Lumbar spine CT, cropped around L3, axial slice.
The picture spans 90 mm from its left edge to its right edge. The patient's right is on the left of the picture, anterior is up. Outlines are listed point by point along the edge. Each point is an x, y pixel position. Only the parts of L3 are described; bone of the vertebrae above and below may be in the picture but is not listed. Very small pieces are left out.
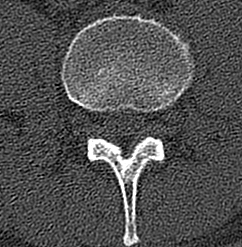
Findings: Of L3, the slice shows the vertebral body, both laminae and the spinous process.
Vertebral body of L3: outline 114,12 156,17 190,41 196,81 176,104 151,113 97,113 67,98 59,78 62,54 82,26.
The right lamina of L3 is at outline 90,137 104,138 122,148 127,175 115,176 107,164 101,161 91,163 86,158 86,141.
Position of the left lamina of L3: outline 147,136 159,138 164,142 165,161 162,164 153,161 140,175 127,175 126,157 133,147.
Spinous process of L3: outline 129,174 140,175 137,194 137,226 140,242 125,246 122,242 124,213 116,176.